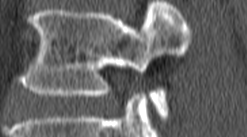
Lumbar spine CT, cropped around L4, sagittal slice.
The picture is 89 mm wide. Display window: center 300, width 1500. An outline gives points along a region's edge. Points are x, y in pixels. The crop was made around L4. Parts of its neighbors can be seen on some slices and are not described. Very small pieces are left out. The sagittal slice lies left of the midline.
The slice cuts L4 through the vertebral body, the left pedicle, the left superior articular process, the left lamina and pars region and the left inferior articular process.
The vertebral body of L4 is at outline (49, 7) (112, 13) (123, 19) (114, 31) (108, 51) (110, 67) (103, 73) (112, 86) (111, 94) (45, 96) (29, 91) (16, 80) (33, 58) (39, 43) (26, 17).
Position of the left pedicle of L4: outline (120, 21) (126, 21) (132, 26) (129, 70) (112, 68) (108, 62) (111, 38).
Position of the left superior articular process of L4: outline (151, 0) (170, 1) (186, 17) (192, 44) (184, 56) (167, 56) (148, 40) (141, 25).
The left lamina and pars region of L4 appears in 2 pieces: outline (142, 25) (152, 44) (167, 54) (153, 60) (143, 73) (131, 69) (131, 27); outline (155, 87) (164, 87) (167, 96) (150, 96) (149, 91).
Left inferior articular process of L4: outline (149, 94) (151, 96) (167, 96) (168, 98) (170, 115) (164, 126) (157, 117).